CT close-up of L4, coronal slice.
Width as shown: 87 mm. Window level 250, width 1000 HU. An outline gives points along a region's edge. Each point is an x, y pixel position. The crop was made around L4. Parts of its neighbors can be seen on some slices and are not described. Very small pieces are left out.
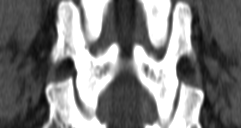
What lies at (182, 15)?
The left superior articular process of L4.
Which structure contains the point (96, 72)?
The right lamina and pars region of L4.
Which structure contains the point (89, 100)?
The right inferior articular process of L4.
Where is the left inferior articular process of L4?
Outline (176, 83) (179, 83) (180, 91) (174, 102) (171, 119) (168, 125) (163, 127) (159, 122) (156, 105) (159, 99).
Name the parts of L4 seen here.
Both superior articular processes, both laminae with the pars regions and both inferior articular processes.